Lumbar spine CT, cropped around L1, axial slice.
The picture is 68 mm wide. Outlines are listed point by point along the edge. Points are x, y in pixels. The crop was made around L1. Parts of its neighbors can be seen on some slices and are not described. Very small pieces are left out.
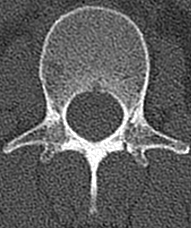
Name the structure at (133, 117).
The left pedicle of L1.
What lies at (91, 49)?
The vertebral body of L1.
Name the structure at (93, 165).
The spinous process of L1.
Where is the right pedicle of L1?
Outline 46,103 68,106 67,120 69,127 40,124 45,116.
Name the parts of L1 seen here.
The vertebral body, both pedicles, both transverse processes, both laminae with the pars regions and the spinous process.
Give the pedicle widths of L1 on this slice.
Widths on this slice: right pedicle about 8 mm, left pedicle about 8 mm.